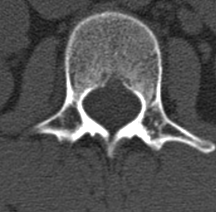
CT of the L2 vertebra, transverse slice.
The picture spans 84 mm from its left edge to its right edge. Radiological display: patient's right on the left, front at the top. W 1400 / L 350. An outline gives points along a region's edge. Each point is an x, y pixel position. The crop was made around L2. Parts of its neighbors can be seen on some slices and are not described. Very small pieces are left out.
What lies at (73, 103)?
The right pedicle of L2.
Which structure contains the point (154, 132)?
The left lamina and pars region of L2.
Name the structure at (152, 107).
The left pedicle of L2.
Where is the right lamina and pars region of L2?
Outline (57, 113) (87, 113) (110, 132) (112, 146) (98, 135) (90, 137) (86, 134) (74, 143) (58, 141) (49, 134) (53, 115).
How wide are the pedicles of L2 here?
Widths on this slice: right pedicle about 7 mm, left pedicle about 9 mm.